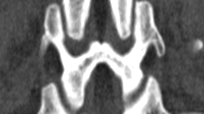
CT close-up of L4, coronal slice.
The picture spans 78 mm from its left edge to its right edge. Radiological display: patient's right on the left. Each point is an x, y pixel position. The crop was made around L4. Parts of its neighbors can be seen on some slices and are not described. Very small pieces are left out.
Parts of L4 on this slice: the left transverse process, both superior articular processes, both laminae with the pars regions and both inferior articular processes.
Left transverse process of L4: (197, 43).
Position of the right superior articular process of L4: (53, 27).
Left superior articular process of L4: (144, 16).
Position of the right lamina and pars region of L4: (77, 70).
Position of the left lamina and pars region of L4: (128, 67).
Position of the right inferior articular process of L4: (72, 95).
Left inferior articular process of L4: (131, 88).